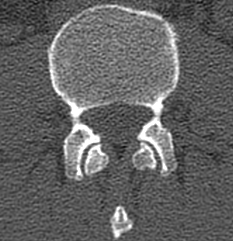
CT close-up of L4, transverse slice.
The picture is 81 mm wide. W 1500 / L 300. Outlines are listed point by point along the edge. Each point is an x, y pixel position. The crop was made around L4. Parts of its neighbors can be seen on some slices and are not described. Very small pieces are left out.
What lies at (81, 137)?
The right superior articular process of L4.
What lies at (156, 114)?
The left pedicle of L4.
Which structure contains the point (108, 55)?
The vertebral body of L4.
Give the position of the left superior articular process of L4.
Outline (148, 119) (162, 121) (173, 134) (174, 149) (180, 166) (169, 177) (163, 178) (157, 174) (155, 151) (144, 141) (139, 142) (136, 139) (140, 126).